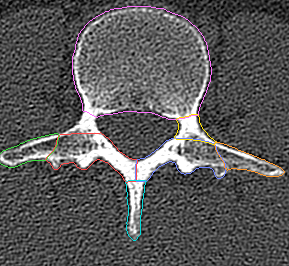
CT close-up of L3, transverse slice, with outlines drawn in.
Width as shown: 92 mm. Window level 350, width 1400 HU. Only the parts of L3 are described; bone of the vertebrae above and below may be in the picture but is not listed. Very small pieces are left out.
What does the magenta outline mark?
The vertebral body of L3.
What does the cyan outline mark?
The spinous process of L3.
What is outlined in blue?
The left lamina and pars region of L3.
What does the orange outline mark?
The left transverse process of L3.
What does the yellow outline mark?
The left pedicle of L3.
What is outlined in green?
The right transverse process of L3.
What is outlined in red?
The right lamina and pars region of L3.